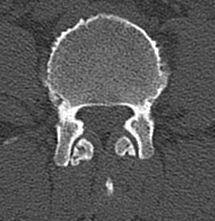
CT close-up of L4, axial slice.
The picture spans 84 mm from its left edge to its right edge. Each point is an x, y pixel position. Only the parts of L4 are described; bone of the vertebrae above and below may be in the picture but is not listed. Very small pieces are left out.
- Parts of L4 on this slice: the vertebral body, both pedicles, the right transverse process, both superior articular processes and both laminae with the pars regions.
The vertebral body of L4 is at (106, 59).
Right pedicle of L4: (63, 112).
The left pedicle of L4 is at (142, 111).
The right transverse process of L4 is at (12, 139).
Position of the right superior articular process of L4: (66, 136).
Position of the left superior articular process of L4: (141, 132).
Right lamina and pars region of L4: (61, 122).
The left lamina and pars region of L4 is at (149, 121).